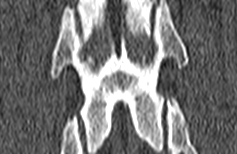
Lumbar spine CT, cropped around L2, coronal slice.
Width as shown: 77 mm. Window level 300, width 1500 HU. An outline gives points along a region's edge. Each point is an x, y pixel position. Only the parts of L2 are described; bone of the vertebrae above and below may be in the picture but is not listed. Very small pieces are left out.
The slice cuts L2 through both superior articular processes, both laminae with the pars regions and both inferior articular processes.
The right superior articular process of L2 is at outline 66,6 75,11 83,47 80,54 61,61 53,51 61,14.
Position of the left superior articular process of L2: outline 158,0 168,2 179,33 175,47 167,51 156,49 152,36.
Right lamina and pars region of L2: outline 111,41 117,54 121,42 121,103 115,107 113,131 100,145 92,122 80,113 83,96 77,73 68,66 52,78 49,68 53,52 62,61 78,54 85,60 92,58 97,68 109,55.
The left lamina and pars region of L2 is at outline 178,36 187,48 189,65 179,69 169,58 162,63 157,86 165,100 155,105 150,111 144,137 139,138 132,127 127,107 121,103 121,39 125,38 129,56 134,61 149,63 156,49 160,51 172,49.
Position of the right inferior articular process of L2: outline 80,113 86,115 94,126 101,146 96,153 87,152.
Position of the left inferior articular process of L2: outline 165,100 164,147 162,152 155,152 143,138 150,110.